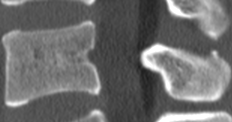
Lumbar spine CT, cropped around L4, sagittal slice.
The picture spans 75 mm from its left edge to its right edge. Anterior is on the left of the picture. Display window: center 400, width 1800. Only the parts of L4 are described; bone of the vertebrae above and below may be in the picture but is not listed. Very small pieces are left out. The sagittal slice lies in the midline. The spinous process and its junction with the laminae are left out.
Of L4, the slice shows the vertebral body.